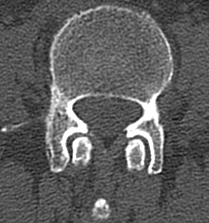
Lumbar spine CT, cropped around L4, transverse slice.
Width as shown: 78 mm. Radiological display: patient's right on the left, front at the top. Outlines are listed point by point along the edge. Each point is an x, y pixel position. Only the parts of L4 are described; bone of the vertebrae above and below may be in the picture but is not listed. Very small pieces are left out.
Position of the vertebral body of L4: outline 103,4 145,11 164,31 174,75 162,94 133,101 79,100 50,90 54,34 73,13.
Right pedicle of L4: outline 51,90 79,99 74,105 75,114 73,116 45,119 44,115 50,103.
Position of the left pedicle of L4: outline 159,94 160,94 156,103 160,116 159,121 142,117 143,107 134,101.
The right transverse process of L4 is at outline 41,115 45,116 45,121 42,123 33,122 13,133 2,133 0,130 6,125 32,120.
The right superior articular process of L4 is at outline 75,114 88,125 88,133 69,139 69,163 61,173 53,174 46,155 46,137 58,122.
Position of the left superior articular process of L4: outline 142,117 158,121 164,129 164,163 160,174 147,173 150,158 147,142 138,136 126,137 125,128.
The right lamina and pars region of L4 is at outline 65,117 69,117 59,122 50,130 45,140 44,137 45,119.
Parts of L4 on this slice: the vertebral body, both pedicles, the right transverse process, both superior articular processes and the right lamina and pars region. On this slice the right pedicle is about 9 mm wide and the left pedicle about 5 mm. The interpedicular distance on this slice is about 25 mm.